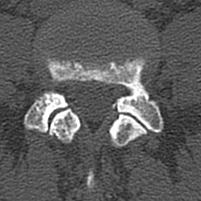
Lumbar spine CT, cropped around L4, axial slice.
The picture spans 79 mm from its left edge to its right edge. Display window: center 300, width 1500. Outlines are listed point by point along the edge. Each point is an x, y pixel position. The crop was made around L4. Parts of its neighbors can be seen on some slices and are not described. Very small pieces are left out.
Position of the right lamina of L4: outline 74,113 79,116 81,126 73,141 70,144 64,144 56,135 65,134 71,128 74,122.
Left lamina of L4: outline 116,120 115,128 118,132 125,137 133,138 122,148 113,144 108,133 109,127.
The right inferior articular process of L4 is at outline 70,107 74,112 74,123 71,129 66,134 49,135 49,124 54,115 58,111.
Position of the left inferior articular process of L4: outline 119,113 125,113 137,119 148,134 135,139 120,135 115,129 115,121.
Spinous process of L4: outline 91,172 90,173 93,175 94,178 93,178 96,180 95,182 96,186 94,186 92,188 87,186 87,182 86,180 89,178 88,178 89,176 88,173.
- Parts of L4 on this slice: both laminae, both inferior articular processes and the spinous process.